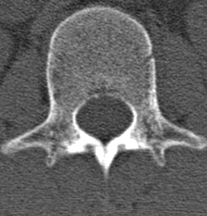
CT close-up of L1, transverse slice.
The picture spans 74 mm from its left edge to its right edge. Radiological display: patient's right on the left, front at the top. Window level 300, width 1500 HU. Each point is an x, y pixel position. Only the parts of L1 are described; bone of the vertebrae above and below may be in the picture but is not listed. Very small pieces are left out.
- The slice cuts L1 through the vertebral body, both pedicles, both transverse processes, both superior articular processes, both laminae with the pars regions and the spinous process.
- On this slice the pedicles lie about 19 mm apart.
Position of the vertebral body of L1: (96, 51).
Position of the right pedicle of L1: (57, 112).
Position of the left pedicle of L1: (151, 111).
Right transverse process of L1: (27, 140).
Position of the left transverse process of L1: (183, 137).
Right superior articular process of L1: (52, 160).
Left superior articular process of L1: (157, 159).
The right lamina and pars region of L1 is at (55, 137).
Position of the left lamina and pars region of L1: (154, 137).
Spinous process of L1: (105, 161).